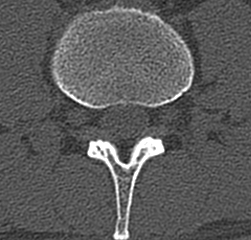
CT of the L3 vertebra, axial slice.
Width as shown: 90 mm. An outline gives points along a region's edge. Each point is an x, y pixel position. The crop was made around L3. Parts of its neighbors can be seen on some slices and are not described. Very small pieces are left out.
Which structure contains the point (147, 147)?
The left lamina of L3.
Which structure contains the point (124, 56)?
The vertebral body of L3.
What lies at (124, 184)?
The spinous process of L3.
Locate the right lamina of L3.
Outline (92, 139) (109, 140) (118, 148) (126, 162) (125, 173) (110, 171) (102, 162) (87, 157) (88, 141).
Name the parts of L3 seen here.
The vertebral body, both laminae and the spinous process.